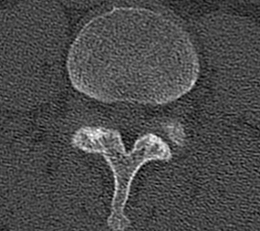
CT of the L3 vertebra, transverse slice.
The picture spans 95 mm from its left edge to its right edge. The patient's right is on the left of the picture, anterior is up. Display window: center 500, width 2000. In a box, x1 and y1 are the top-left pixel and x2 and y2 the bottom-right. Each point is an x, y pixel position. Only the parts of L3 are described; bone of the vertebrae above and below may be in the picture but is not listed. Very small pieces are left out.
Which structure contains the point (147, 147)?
The left lamina of L3.
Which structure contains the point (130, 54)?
The vertebral body of L3.
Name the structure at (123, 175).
The spinous process of L3.
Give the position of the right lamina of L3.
Box x1=72 y1=125 x2=127 y2=165.